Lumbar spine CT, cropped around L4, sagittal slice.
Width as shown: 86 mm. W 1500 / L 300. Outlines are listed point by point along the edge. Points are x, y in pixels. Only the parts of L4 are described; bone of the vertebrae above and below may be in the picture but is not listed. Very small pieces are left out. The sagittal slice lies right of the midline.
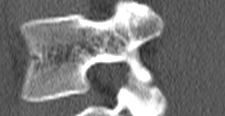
Vertebral body of L4: outline 80,14 96,20 87,43 91,91 26,102 20,94 30,54 19,25 36,17.
Right pedicle of L4: outline 96,20 107,20 112,24 115,52 111,63 98,62 92,65 89,62 87,42 90,38 90,29.
The right superior articular process of L4 is at outline 118,0 133,0 145,4 162,15 161,36 153,39 150,36 113,30 107,18 113,14 114,4.
Right lamina and pars region of L4: outline 112,26 116,31 151,36 150,41 137,48 137,52 142,67 152,71 154,78 147,81 127,78 131,73 130,66 126,62 113,62 115,37.
Of L4, the slice shows the vertebral body, the right pedicle, the right superior articular process and the right lamina and pars region.